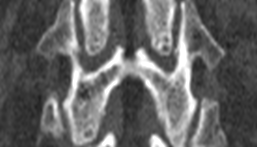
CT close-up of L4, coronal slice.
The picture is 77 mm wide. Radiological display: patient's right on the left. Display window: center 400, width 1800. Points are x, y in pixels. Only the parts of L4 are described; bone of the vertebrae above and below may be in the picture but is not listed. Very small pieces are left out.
- Of L4, the slice shows both superior articular processes, both laminae with the pars regions and both inferior articular processes.
Right superior articular process of L4: (63, 31).
Position of the left superior articular process of L4: (191, 31).
Right lamina and pars region of L4: (96, 86).
Position of the left lamina and pars region of L4: (166, 88).
Right inferior articular process of L4: (83, 125).
Position of the left inferior articular process of L4: (177, 123).